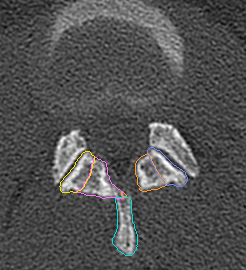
CT of the L2 vertebra, axial slice, with regions outlined in color.
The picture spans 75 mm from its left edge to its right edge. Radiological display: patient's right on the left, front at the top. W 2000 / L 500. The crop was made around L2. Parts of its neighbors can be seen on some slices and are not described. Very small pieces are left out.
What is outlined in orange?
The left lamina of L2.
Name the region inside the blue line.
The left inferior articular process of L2.
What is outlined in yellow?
The right inferior articular process of L2.
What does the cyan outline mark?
The spinous process of L2.
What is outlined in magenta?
The right lamina of L2.